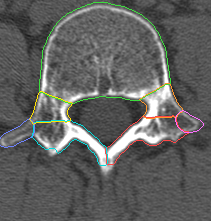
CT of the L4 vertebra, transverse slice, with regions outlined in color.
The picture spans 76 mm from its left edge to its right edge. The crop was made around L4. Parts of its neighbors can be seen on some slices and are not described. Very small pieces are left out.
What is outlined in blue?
The right transverse process of L4.
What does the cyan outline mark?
The right lamina and pars region of L4.
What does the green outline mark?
The vertebral body of L4.
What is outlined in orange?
The left pedicle of L4.
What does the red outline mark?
The left lamina and pars region of L4.
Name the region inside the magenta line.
The left transverse process of L4.
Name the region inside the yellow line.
The right pedicle of L4.